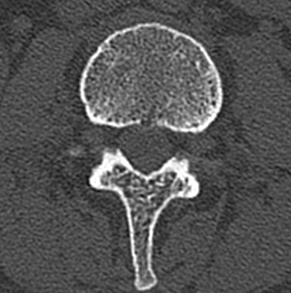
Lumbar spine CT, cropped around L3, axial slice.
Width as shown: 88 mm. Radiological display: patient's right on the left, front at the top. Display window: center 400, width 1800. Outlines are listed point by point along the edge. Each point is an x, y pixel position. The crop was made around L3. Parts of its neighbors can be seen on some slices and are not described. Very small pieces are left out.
The slice cuts L3 through the vertebral body, both laminae and the spinous process.
Vertebral body of L3: outline 149,20 192,34 217,62 225,104 203,133 150,124 118,130 84,114 78,81 87,58 107,33.
The right lamina of L3 is at outline 107,149 119,149 146,174 144,217 127,219 119,198 112,191 98,191 88,183 91,171 101,162 102,154.
The left lamina of L3 is at outline 176,154 191,163 191,171 200,183 199,195 174,200 158,219 144,217 146,174.
Spinous process of L3: outline 135,217 158,219 154,240 154,269 158,284 144,292 133,287 127,219.